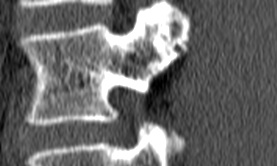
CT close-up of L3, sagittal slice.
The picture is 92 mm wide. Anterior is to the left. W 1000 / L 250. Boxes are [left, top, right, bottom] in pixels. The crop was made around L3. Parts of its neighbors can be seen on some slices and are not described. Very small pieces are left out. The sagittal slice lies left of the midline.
Position of the vertebral body of L3: box [17, 23, 118, 126].
The left pedicle of L3 is at box [105, 32, 134, 90].
Position of the left superior articular process of L3: box [134, 3, 192, 60].
Position of the left lamina and pars region of L3: box [132, 28, 174, 93].
- Parts of L3 on this slice: the vertebral body, the left pedicle, the left superior articular process and the left lamina and pars region.